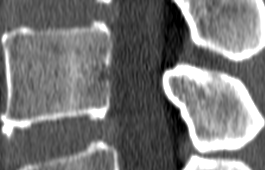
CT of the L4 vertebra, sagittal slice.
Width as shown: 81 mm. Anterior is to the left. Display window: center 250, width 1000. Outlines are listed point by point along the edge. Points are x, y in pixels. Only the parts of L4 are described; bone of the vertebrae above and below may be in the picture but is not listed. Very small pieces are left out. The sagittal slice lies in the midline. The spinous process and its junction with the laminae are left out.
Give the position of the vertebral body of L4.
Outline 93,21 107,21 116,31 110,73 114,106 107,120 45,121 4,137 0,122 5,107 3,31 24,25 43,30 86,28.
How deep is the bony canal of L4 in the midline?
The bony canal measures about 15 mm from front to back in the midline.